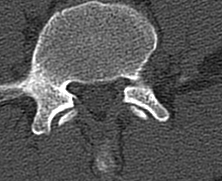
CT close-up of L4, 7 axial slices.
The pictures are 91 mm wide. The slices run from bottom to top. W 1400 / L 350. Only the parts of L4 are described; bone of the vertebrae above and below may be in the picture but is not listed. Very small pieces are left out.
Image 1, axial, parts of L4: both inferior articular processes and the spinous process.
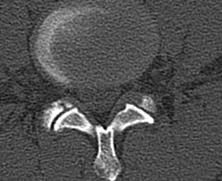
Image 2, axial, parts of L4: both laminae, both inferior articular processes and the spinous process.
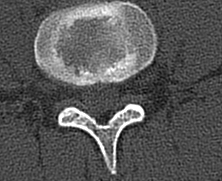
Image 3, axial, parts of L4: the vertebral body, both laminae and the spinous process.
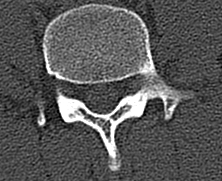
Image 4, axial, parts of L4: the vertebral body, the left pedicle, the left transverse process, the right lamina, the left lamina and pars region and the spinous process.
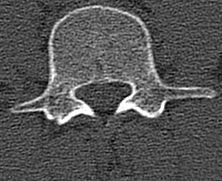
Image 5, axial, parts of L4: the vertebral body, both pedicles, both transverse processes and both laminae with the pars regions.
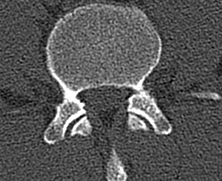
Image 6, axial, parts of L4: the vertebral body, both pedicles, the left transverse process, both superior articular processes and both laminae with the pars regions.
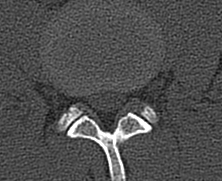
Image 7, axial, parts of L4: both superior articular processes.
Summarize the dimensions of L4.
On image 5 the right pedicle is about 12 mm wide and the left pedicle about 13 mm. The interpedicular distance on image 5 is about 24 mm. The vertebral body measures about 45 mm across at its waist and 31 mm from front to back.